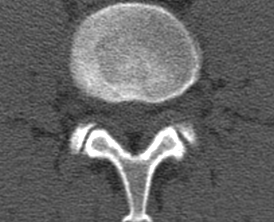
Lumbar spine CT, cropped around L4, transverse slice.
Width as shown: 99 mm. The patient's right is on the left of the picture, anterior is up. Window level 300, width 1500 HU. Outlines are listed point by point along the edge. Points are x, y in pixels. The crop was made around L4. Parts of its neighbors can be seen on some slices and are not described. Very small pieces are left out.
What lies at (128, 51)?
The vertebral body of L4.
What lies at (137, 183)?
The spinous process of L4.
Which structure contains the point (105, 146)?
The right lamina of L4.
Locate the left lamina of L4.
Outline (165, 124) (174, 124) (177, 129) (173, 133) (184, 146) (184, 160) (175, 164) (167, 159) (158, 170) (136, 169) (136, 152) (145, 148) (157, 129).
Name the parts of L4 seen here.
The vertebral body, both laminae, the right inferior articular process and the spinous process.